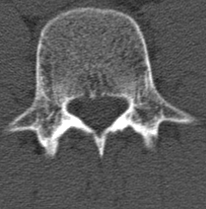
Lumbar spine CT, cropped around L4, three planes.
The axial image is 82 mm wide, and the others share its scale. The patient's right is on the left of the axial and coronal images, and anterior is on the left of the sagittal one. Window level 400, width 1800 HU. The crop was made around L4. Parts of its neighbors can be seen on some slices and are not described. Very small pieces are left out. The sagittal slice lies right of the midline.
Image 1, axial, parts of L4: the vertebral body, both pedicles, both transverse processes, both superior articular processes, both laminae with the pars regions and the spinous process.
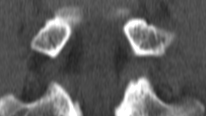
Image 2, coronal, parts of L4: the vertebral body, both pedicles and the left transverse process.
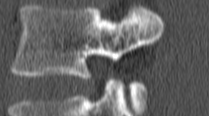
Image 3, sagittal, parts of L4: the vertebral body, the right pedicle, the right superior articular process, the right lamina and pars region and the right inferior articular process.
- Widths on image 1: right pedicle about 14 mm, left pedicle about 13 mm.
- On image 1 the pedicles lie about 24 mm apart.
- Midline anteroposterior diameter of the bony canal: about 12 mm.